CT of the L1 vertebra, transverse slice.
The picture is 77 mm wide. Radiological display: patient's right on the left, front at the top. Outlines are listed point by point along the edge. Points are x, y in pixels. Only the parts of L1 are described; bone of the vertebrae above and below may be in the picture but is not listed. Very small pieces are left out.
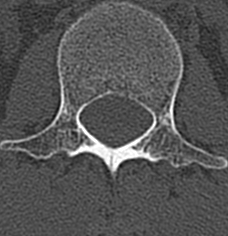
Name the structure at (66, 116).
The right pedicle of L1.
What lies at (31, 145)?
The right transverse process of L1.
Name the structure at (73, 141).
The right lamina and pars region of L1.
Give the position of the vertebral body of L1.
Outline 119,1 163,18 181,45 184,76 174,114 119,96 84,110 60,107 57,50 64,30 96,5.